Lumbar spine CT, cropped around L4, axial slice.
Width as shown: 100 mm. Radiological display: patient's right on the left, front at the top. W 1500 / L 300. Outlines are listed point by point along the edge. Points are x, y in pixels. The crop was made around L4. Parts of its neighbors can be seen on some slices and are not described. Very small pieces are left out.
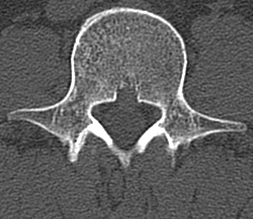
The vertebral body of L4 is at outline (113, 6) (150, 10) (180, 31) (189, 52) (186, 97) (156, 107) (124, 99) (101, 105) (67, 91) (79, 26).
The right pedicle of L4 is at outline (67, 91) (101, 103) (93, 109) (92, 114) (56, 112) (54, 104) (62, 99).
Left pedicle of L4: outline (182, 96) (202, 115) (197, 121) (160, 119) (160, 113) (155, 106).
Right transverse process of L4: outline (54, 104) (55, 121) (47, 130) (27, 122) (7, 118) (10, 111) (20, 107) (39, 108).
Position of the left transverse process of L4: outline (202, 114) (241, 121) (246, 124) (247, 129) (243, 134) (224, 133) (204, 137) (198, 132) (196, 125).
The right superior articular process of L4 is at outline (71, 139) (85, 141) (84, 148) (73, 164) (67, 159) (68, 147) (64, 143).
Left superior articular process of L4: outline (180, 144) (176, 154) (176, 160) (173, 163) (173, 159) (167, 153) (166, 148) (170, 145).
Right lamina and pars region of L4: outline (57, 111) (92, 114) (105, 127) (116, 145) (126, 150) (126, 159) (119, 159) (99, 138) (92, 134) (86, 141) (72, 139) (61, 143) (46, 131) (53, 124).
The left lamina and pars region of L4 is at outline (159, 118) (197, 121) (197, 129) (204, 137) (192, 142) (188, 147) (179, 144) (167, 147) (165, 141) (158, 137) (143, 153) (135, 153) (126, 159) (126, 150) (131, 150) (142, 133).
Spinous process of L4: outline (120, 159) (130, 159) (129, 169) (122, 167).
- Parts of L4 on this slice: the vertebral body, both pedicles, both transverse processes, both superior articular processes, both laminae with the pars regions and the spinous process.
- The interpedicular distance on this slice is about 26 mm.